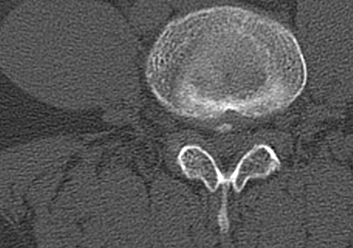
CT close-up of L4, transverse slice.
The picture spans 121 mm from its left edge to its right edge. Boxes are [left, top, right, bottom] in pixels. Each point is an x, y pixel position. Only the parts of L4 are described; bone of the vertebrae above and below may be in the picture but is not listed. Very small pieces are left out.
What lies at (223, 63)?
The vertebral body of L4.
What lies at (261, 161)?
The left lamina of L4.
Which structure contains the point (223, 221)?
The spinous process of L4.
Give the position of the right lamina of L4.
Box [176, 144, 224, 192].